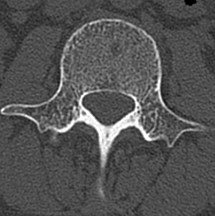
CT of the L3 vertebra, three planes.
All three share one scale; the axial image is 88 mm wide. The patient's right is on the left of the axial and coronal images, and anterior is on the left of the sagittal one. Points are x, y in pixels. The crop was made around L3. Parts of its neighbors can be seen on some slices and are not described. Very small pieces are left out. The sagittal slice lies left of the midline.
Image 1, axial, parts of L3: vertebral body of L3 at (110, 54); right pedicle of L3 at (67, 95); left pedicle of L3 at (151, 102); right transverse process of L3 at (36, 112); left transverse process of L3 at (181, 125); right lamina and pars region of L3 at (60, 119); left lamina and pars region of L3 at (152, 128); spinous process of L3 at (103, 160).
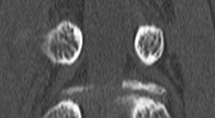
Image 2, coronal, parts of L3: vertebral body of L3 at (126, 83); right pedicle of L3 at (66, 45); left pedicle of L3 at (149, 43); right transverse process of L3 at (46, 40).
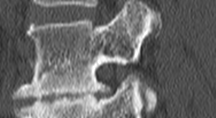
Image 3, sagittal, parts of L3: vertebral body of L3 at (63, 64); left pedicle of L3 at (101, 41); left superior articular process of L3 at (135, 21); left lamina and pars region of L3 at (125, 53); left inferior articular process of L3 at (151, 97).
- Widths on image 1: right pedicle about 12 mm, left pedicle about 12 mm.
- On image 1 the pedicles lie about 22 mm apart.
- The bony canal measures about 13 mm from front to back in the midline.